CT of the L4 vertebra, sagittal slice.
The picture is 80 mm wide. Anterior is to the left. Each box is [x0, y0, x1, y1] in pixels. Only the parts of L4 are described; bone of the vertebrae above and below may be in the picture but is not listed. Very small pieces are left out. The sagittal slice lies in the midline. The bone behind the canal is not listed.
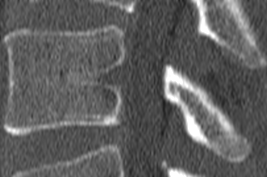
Parts of L4 on this slice: the vertebral body. Body height: about 32 mm anterior, 28 mm central, 31 mm posterior. Midline anteroposterior diameter of the bony canal: about 12 mm.
{"vertebral body of L4": "box [1, 25, 133, 135]"}